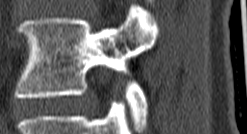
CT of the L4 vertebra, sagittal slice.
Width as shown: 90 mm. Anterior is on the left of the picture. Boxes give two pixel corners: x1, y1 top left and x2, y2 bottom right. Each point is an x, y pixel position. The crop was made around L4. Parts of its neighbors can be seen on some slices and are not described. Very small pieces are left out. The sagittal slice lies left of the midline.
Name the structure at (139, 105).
The left inferior articular process of L4.
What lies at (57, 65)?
The vertebral body of L4.
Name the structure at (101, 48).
The left pedicle of L4.
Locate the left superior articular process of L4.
Box x1=120 y1=4 x2=160 y2=51.
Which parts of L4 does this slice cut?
The vertebral body, the left pedicle, the left superior articular process, the left lamina and pars region and the left inferior articular process.